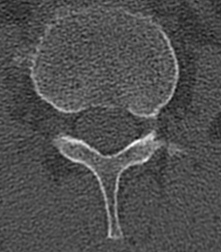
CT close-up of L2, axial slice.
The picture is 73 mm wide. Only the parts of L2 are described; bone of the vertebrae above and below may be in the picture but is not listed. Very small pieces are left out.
- The slice cuts L2 through the vertebral body, both laminae and the spinous process.